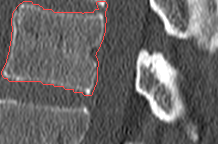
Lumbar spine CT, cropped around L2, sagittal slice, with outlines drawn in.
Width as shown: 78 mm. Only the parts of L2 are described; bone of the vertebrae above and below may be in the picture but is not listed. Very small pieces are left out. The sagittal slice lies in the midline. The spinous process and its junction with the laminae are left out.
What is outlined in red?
The vertebral body of L2.